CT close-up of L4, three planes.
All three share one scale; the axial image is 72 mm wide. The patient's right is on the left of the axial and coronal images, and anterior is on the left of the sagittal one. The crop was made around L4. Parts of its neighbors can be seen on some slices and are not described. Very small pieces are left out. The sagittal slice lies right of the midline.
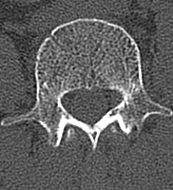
Image 1, axial, parts of L4: the vertebral body, both pedicles, both transverse processes, both superior articular processes, both laminae with the pars regions and the spinous process.
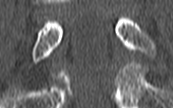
Image 2, coronal, parts of L4: both pedicles and the left transverse process.
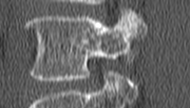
Image 3, sagittal, parts of L4: the vertebral body, the right pedicle, the right superior articular process and the right lamina and pars region.
On image 1 the right pedicle is about 11 mm wide and the left pedicle about 11 mm. The interpedicular distance on image 1 is about 24 mm. Midline anteroposterior diameter of the bony canal: about 14 mm.